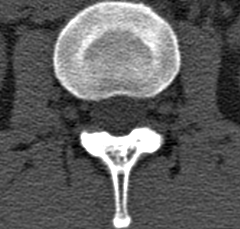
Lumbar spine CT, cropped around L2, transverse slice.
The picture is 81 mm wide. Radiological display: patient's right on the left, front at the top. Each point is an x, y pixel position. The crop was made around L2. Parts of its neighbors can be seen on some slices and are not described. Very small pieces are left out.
Parts of L2 on this slice: the vertebral body, both laminae and the spinous process.
Position of the vertebral body of L2: (114, 48).
Right lamina of L2: (100, 144).
Position of the left lamina of L2: (139, 141).
Position of the spinous process of L2: (120, 172).